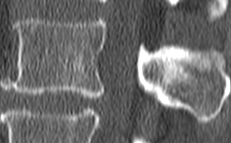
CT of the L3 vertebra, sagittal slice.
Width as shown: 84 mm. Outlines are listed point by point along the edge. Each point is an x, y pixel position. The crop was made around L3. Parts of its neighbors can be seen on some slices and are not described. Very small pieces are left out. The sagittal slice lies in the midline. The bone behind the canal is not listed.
- Of L3, the slice shows the vertebral body.
Position of the vertebral body of L3: outline 27,18 51,24 104,18 108,34 100,64 106,89 102,98 2,90 0,81 15,76 18,43 12,24.